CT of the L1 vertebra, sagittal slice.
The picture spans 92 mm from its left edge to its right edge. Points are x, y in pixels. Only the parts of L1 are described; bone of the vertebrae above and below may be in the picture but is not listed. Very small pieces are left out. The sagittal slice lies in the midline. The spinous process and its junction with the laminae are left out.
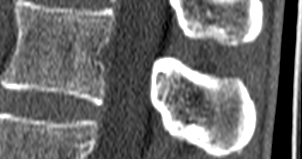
Vertebral body of L1: (59, 51).
- Of L1, the slice shows the vertebral body.
- Midline anteroposterior diameter of the bony canal: about 14 mm.